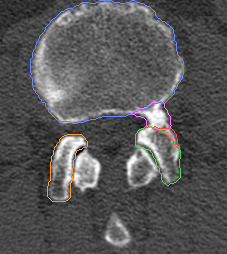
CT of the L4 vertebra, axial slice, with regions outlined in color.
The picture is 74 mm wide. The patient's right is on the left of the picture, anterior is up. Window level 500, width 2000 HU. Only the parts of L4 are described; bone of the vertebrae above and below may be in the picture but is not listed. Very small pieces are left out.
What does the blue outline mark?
The vertebral body of L4.
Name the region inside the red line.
The left lamina and pars region of L4.
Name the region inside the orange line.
The right superior articular process of L4.
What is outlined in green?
The left superior articular process of L4.
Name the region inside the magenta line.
The left pedicle of L4.